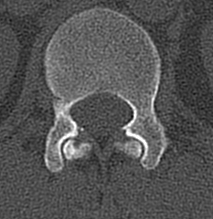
CT close-up of L1, transverse slice.
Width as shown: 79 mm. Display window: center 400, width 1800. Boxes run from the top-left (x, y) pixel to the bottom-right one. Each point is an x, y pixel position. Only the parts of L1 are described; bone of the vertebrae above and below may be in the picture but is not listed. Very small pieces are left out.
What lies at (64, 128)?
The right superior articular process of L1.
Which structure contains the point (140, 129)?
The left superior articular process of L1.
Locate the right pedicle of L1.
Box (53, 106) to (71, 117).
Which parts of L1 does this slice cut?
The vertebral body, both pedicles, both superior articular processes and the left lamina and pars region.